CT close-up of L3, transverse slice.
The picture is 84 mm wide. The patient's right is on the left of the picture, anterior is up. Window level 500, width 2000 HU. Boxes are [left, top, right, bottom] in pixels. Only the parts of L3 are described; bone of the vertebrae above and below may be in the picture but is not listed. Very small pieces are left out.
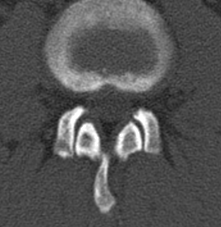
The slice cuts L3 through both laminae, both inferior articular processes and the spinous process.
Right lamina of L3: box [83, 126, 108, 162].
Position of the left lamina of L3: box [113, 125, 136, 161].
The right inferior articular process of L3 is at box [69, 122, 94, 158].
Left inferior articular process of L3: box [126, 122, 145, 152].
The spinous process of L3 is at box [93, 161, 117, 213].